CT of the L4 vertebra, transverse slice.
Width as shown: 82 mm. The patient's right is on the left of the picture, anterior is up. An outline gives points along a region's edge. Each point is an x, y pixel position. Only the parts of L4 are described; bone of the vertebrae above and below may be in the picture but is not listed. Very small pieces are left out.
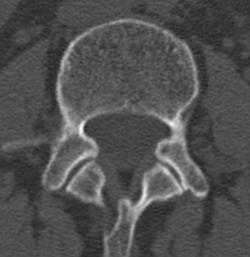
Position of the vertebral body of L4: outline 130,15 166,25 190,45 200,68 197,98 154,117 91,117 64,105 54,93 64,47 98,23.
The right pedicle of L4 is at outline 55,95 73,110 95,117 84,128 86,133 56,133 61,125 62,117.
The left pedicle of L4 is at outline 197,98 197,107 188,123 187,136 166,136 169,129 156,116 185,107.
Right transverse process of L4: outline 6,142 29,142 35,145 28,145 25,148 15,151 3,151 1,146.
Right superior articular process of L4: outline 77,135 89,135 96,139 99,158 84,160 78,165 64,188 58,191 41,188 40,175 46,162 52,160.
Position of the left superior articular process of L4: outline 170,135 174,139 179,139 178,141 184,147 189,148 188,155 206,173 209,184 212,186 205,200 196,202 197,198 192,196 189,190 184,191 181,187 175,172 155,159 154,144.
Right lamina and pars region of L4: outline 56,132 86,134 72,138 50,160 49,149.
The slice cuts L4 through the vertebral body, both pedicles, the right transverse process, both superior articular processes and the right lamina and pars region. On this slice the right pedicle is about 8 mm wide.